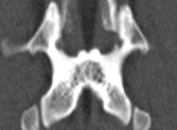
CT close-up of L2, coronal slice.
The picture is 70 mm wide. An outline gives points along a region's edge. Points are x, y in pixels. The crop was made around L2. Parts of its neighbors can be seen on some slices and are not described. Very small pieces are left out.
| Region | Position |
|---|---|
| right transverse process of L2 | outline (2, 41) (9, 41) (14, 46) (24, 46) (28, 43) (28, 47) (25, 51) (4, 54) (1, 48) |
| right superior articular process of L2 | outline (50, 1) (57, 2) (61, 11) (62, 36) (60, 40) (41, 45) (34, 35) |
| left superior articular process of L2 | outline (122, 4) (128, 4) (131, 7) (135, 19) (149, 46) (143, 49) (137, 48) (119, 39) (116, 28) (118, 12) |
| right lamina and pars region of L2 | outline (33, 36) (42, 45) (61, 38) (60, 47) (71, 56) (79, 50) (90, 50) (90, 89) (87, 87) (83, 91) (77, 108) (65, 118) (54, 99) (48, 94) (44, 95) (51, 82) (50, 61) (43, 52) (31, 55) (27, 52) (28, 42) |
| left lamina and pars region of L2 | outline (120, 40) (138, 48) (149, 46) (149, 50) (143, 52) (137, 49) (126, 58) (122, 73) (127, 95) (115, 115) (110, 115) (103, 110) (101, 102) (90, 90) (90, 49) (98, 47) (103, 53) (109, 53) |
| right inferior articular process of L2 | outline (46, 94) (54, 98) (63, 117) (50, 128) (42, 125) (40, 116) (40, 98) |
| left inferior articular process of L2 | outline (126, 94) (132, 103) (132, 115) (130, 122) (124, 126) (114, 114) |
Parts of L2 on this slice: the right transverse process, both superior articular processes, both laminae with the pars regions and both inferior articular processes.